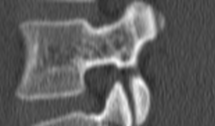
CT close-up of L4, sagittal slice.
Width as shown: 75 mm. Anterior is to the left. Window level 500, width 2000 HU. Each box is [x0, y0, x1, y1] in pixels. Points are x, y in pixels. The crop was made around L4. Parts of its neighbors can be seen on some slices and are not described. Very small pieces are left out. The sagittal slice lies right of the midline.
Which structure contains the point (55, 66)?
The vertebral body of L4.
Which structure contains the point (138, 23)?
The right superior articular process of L4.
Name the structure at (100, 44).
The right pedicle of L4.
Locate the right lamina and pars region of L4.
Box [114, 22, 147, 85].
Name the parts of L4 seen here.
The vertebral body, the right pedicle, the right superior articular process, the right lamina and pars region and the right inferior articular process.